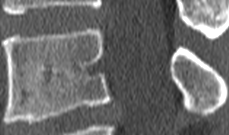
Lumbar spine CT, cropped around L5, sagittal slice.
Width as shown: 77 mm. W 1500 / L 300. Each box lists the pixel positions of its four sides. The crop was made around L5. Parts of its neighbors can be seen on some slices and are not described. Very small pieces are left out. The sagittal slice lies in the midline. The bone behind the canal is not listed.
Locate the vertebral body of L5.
Box left=0, top=29, right=112, bottom=125.
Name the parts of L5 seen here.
The vertebral body.
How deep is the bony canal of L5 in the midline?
Midline anteroposterior diameter of the bony canal: about 21 mm.